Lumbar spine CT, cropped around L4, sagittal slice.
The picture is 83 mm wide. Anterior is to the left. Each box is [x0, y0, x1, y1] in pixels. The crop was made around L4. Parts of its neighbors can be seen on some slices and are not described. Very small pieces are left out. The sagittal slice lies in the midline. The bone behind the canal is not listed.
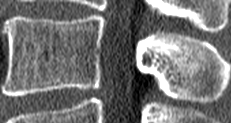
- The slice cuts L4 through the vertebral body.
- The body is about 29 mm high at the front, 24 mm centrally and 26 mm at the back.
- The bony canal measures about 13 mm from front to back in the midline.
Vertebral body of L4: box [1, 6, 106, 98].